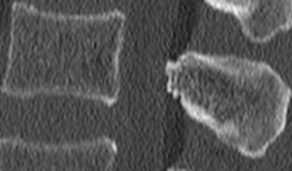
CT of the L3 vertebra, sagittal slice.
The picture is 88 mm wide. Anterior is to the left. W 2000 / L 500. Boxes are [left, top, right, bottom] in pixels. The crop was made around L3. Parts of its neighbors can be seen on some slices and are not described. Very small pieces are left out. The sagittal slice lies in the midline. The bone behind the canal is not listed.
Vertebral body of L3: box [0, 2, 128, 108].
- Parts of L3 on this slice: the vertebral body.
- Midline anteroposterior diameter of the bony canal: about 14 mm.